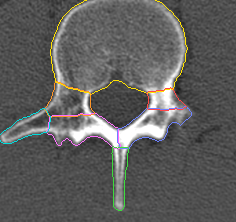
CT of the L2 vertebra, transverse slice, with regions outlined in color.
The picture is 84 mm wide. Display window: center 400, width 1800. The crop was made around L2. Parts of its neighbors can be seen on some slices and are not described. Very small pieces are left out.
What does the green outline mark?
The spinous process of L2.
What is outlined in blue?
The left lamina and pars region of L2.
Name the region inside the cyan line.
The right transverse process of L2.
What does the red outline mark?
The left pedicle of L2.
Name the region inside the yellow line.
The vertebral body of L2.
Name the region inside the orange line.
The right pedicle of L2.
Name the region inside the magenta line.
The right lamina and pars region of L2.